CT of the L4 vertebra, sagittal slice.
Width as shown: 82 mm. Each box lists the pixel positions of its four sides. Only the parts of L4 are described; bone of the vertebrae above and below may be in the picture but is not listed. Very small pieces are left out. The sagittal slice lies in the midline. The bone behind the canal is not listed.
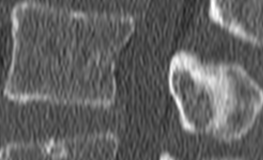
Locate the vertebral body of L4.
Box left=1, top=0, right=136, bottom=114.
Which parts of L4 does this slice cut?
The vertebral body.
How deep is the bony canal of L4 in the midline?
The bony canal measures about 14 mm from front to back in the midline.